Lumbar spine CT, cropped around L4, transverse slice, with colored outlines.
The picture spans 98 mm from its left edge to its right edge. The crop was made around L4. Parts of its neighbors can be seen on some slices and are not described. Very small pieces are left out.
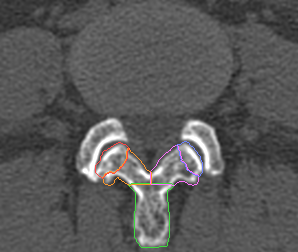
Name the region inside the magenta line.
The left lamina of L4.
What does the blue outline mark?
The left inferior articular process of L4.
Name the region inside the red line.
The right inferior articular process of L4.
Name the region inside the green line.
The spinous process of L4.
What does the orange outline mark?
The right lamina of L4.